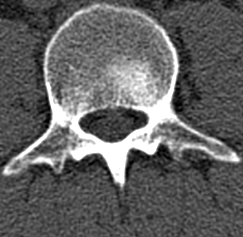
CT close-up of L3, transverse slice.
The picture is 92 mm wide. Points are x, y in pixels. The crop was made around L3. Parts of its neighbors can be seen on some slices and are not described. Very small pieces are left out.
The vertebral body of L3 is at (104, 56).
Position of the right pedicle of L3: (60, 123).
Left pedicle of L3: (158, 115).
Right transverse process of L3: (35, 153).
Position of the left transverse process of L3: (194, 139).
Position of the right lamina and pars region of L3: (71, 146).
Left lamina and pars region of L3: (147, 139).
The spinous process of L3 is at (117, 169).
Parts of L3 on this slice: the vertebral body, both pedicles, both transverse processes, both laminae with the pars regions and the spinous process. On this slice the right pedicle is about 11 mm wide and the left pedicle about 10 mm.